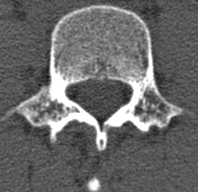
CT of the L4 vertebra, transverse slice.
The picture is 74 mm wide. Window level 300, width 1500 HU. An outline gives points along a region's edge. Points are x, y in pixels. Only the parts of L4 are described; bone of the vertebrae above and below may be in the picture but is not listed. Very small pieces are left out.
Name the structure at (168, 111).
The left transverse process of L4.
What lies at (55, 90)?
The right pedicle of L4.
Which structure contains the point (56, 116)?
The right lamina and pars region of L4.
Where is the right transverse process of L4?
Outline 33,97 37,102 37,111 30,123 20,115 7,116 9,110.
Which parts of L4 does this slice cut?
The vertebral body, both pedicles, both transverse processes, both laminae with the pars regions and the spinous process.
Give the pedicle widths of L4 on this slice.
On this slice the right pedicle is about 8 mm wide and the left pedicle about 9 mm.